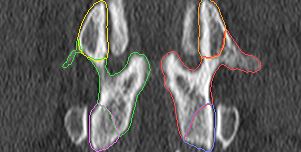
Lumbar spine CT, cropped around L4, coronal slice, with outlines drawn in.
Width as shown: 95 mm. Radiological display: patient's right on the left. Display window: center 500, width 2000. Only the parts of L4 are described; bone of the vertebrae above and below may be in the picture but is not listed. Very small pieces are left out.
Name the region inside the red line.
The left lamina and pars region of L4.
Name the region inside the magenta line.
The right inferior articular process of L4.
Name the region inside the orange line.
The left superior articular process of L4.
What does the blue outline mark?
The left inferior articular process of L4.
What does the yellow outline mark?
The right superior articular process of L4.
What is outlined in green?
The right lamina and pars region of L4.